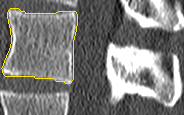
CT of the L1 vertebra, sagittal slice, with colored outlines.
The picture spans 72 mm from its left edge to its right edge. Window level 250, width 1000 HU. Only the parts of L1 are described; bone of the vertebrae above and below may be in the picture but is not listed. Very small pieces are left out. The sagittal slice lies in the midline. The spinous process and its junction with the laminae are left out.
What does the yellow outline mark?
The vertebral body of L1.